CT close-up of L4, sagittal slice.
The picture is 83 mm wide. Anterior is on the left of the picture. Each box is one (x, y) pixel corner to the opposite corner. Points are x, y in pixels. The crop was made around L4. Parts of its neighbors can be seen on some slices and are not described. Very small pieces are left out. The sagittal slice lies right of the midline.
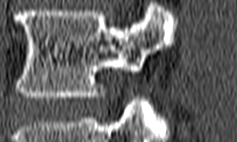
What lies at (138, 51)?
The right lamina and pars region of L4.
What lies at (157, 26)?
The right superior articular process of L4.
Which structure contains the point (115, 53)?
The right pedicle of L4.
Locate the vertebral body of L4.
Box (13, 7) to (111, 97).